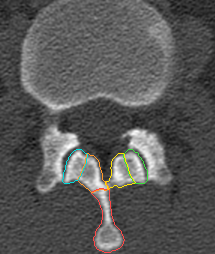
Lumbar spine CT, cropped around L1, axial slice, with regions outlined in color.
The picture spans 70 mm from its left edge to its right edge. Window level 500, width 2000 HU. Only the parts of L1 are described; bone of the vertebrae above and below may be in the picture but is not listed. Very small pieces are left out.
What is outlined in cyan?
The right inferior articular process of L1.
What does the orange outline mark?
The right lamina of L1.
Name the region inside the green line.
The left inferior articular process of L1.
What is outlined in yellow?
The left lamina of L1.
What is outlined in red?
The spinous process of L1.